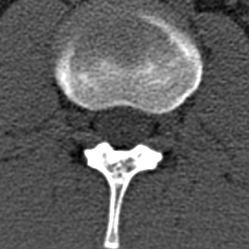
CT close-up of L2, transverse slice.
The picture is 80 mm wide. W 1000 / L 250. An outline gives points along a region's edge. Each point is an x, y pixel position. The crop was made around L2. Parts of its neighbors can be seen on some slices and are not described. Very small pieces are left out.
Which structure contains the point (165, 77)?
The vertebral body of L2.
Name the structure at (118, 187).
The spinous process of L2.
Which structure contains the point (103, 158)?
The right lamina of L2.
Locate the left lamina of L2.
Outline (140, 143) (162, 152) (162, 162) (155, 170) (139, 173) (131, 181) (119, 178) (121, 149) (131, 149).